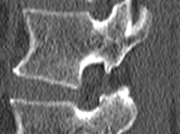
Lumbar spine CT, cropped around L2, sagittal slice.
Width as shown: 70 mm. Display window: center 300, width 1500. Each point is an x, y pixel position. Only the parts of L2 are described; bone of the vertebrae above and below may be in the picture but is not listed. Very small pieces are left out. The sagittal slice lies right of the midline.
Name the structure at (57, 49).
The vertebral body of L2.
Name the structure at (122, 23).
The right superior articular process of L2.
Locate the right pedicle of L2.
(96, 47).
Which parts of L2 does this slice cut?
The vertebral body, the right pedicle, the right superior articular process, the right lamina and pars region and the right inferior articular process.